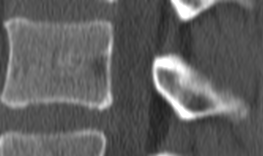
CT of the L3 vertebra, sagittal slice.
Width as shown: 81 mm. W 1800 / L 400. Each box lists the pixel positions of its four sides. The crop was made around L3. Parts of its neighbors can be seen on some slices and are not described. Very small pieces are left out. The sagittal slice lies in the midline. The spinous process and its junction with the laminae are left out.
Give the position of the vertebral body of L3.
Box left=0, top=16, right=115, bottom=112.
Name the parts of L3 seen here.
The vertebral body.
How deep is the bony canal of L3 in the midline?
Midline anteroposterior diameter of the bony canal: about 12 mm.